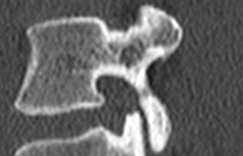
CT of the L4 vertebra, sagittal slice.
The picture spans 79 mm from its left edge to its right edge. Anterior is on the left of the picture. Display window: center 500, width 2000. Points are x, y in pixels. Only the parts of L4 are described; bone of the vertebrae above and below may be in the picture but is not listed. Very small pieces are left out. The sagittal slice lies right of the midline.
Position of the vertebral body of L4: (67, 57).
The right pedicle of L4 is at (116, 67).
Position of the right superior articular process of L4: (155, 29).
Right lamina and pars region of L4: (139, 61).
Right inferior articular process of L4: (158, 125).
The slice cuts L4 through the vertebral body, the right pedicle, the right superior articular process, the right lamina and pars region and the right inferior articular process.